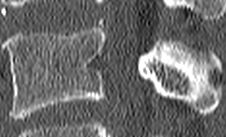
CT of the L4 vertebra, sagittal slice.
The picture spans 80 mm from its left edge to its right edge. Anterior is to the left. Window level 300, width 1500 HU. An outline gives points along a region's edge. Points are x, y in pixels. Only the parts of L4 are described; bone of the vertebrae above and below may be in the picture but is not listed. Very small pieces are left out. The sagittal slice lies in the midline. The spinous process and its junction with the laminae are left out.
- Parts of L4 on this slice: the vertebral body.
- Body height: about 30 mm anterior, 25 mm central, 27 mm posterior.
Vertebral body of L4: outline 100,22 108,33 101,60 106,98 11,118 11,72 0,44 16,33 73,33.